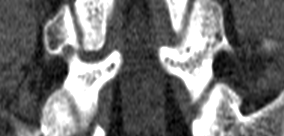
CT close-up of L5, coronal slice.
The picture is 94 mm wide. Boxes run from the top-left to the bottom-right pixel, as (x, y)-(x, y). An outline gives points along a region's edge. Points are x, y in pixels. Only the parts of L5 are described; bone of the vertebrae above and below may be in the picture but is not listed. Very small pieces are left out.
Findings: Parts of L5 on this slice: the left transverse process, both superior articular processes, both laminae with the pars regions and both inferior articular processes.
The left transverse process of L5 is at box (258, 40)-(279, 54).
Position of the right superior articular process of L5: box (41, 2)-(82, 50).
Left superior articular process of L5: box (180, 0)-(227, 41).
The right lamina and pars region of L5 appears in 2 pieces: outline (43, 43) (49, 50) (65, 50) (66, 51) (77, 50) (77, 52) (76, 54) (48, 54) (43, 49) (42, 47); box (63, 50)-(125, 99).
Position of the left lamina and pars region of L5: box (155, 32)-(235, 102).
Right inferior articular process of L5: box (63, 84)-(100, 130).
Position of the left inferior articular process of L5: outline (205, 84) (209, 84) (209, 87) (206, 89) (206, 91) (204, 95) (202, 96) (198, 101) (198, 104) (197, 105) (191, 105) (190, 102) (194, 102) (196, 100) (196, 96) (195, 94) (196, 93) (196, 90) (197, 88) (198, 87) (202, 87) (204, 86).